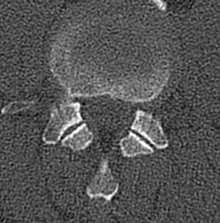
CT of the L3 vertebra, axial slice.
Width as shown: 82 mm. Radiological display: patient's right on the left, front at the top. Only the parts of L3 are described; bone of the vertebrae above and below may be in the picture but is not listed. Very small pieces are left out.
Parts of L3 on this slice: both laminae, both inferior articular processes and the spinous process.